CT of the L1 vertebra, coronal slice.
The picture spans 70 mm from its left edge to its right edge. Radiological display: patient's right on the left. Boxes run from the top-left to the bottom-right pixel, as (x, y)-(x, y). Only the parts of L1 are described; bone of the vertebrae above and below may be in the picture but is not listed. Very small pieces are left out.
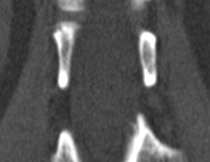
Findings: Parts of L1 on this slice: the vertebral body and both pedicles. The interpedicular distance on this slice is about 22 mm.
Vertebral body of L1: box (53, 22)-(80, 38).
Right pedicle of L1: box (54, 32)-(75, 90).
The left pedicle of L1 is at box (138, 31)-(158, 87).